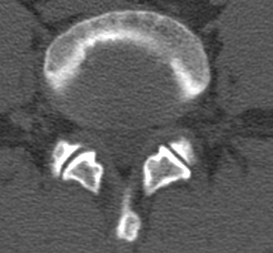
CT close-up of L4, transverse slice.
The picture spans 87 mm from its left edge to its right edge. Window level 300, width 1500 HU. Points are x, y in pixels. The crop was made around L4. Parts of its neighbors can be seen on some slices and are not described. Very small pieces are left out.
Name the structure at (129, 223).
The spinous process of L4.
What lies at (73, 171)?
The right inferior articular process of L4.
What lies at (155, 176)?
The left lamina of L4.
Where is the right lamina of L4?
(91, 180).
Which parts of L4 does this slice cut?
The vertebral body, both laminae, both inferior articular processes and the spinous process.